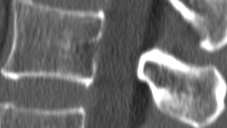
CT close-up of L3, sagittal slice.
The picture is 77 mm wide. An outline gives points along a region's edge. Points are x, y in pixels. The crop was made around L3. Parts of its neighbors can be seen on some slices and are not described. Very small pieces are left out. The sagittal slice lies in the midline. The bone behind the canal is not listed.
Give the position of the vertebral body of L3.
Outline 13,0 84,11 104,8 103,37 98,46 85,51 89,60 98,62 91,88 62,79 13,82 1,76 0,67 11,48.
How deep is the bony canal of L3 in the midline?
Midline anteroposterior diameter of the bony canal: about 14 mm.